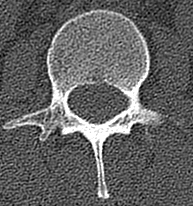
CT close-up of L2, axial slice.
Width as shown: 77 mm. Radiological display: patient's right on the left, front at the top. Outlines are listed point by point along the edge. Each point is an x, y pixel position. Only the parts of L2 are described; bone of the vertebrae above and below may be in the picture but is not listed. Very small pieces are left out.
The slice cuts L2 through the vertebral body, both pedicles, the right transverse process, both laminae with the pars regions and the spinous process. Widths on this slice: right pedicle about 7 mm, left pedicle about 5 mm. On this slice the pedicles lie about 23 mm apart.
Vertebral body of L2: outline 100,8 138,25 151,57 147,79 140,90 124,93 106,85 70,92 52,88 45,65 51,38 67,19.
The right pedicle of L2 is at outline 52,88 70,92 68,104 71,111 54,111 42,114 41,109 48,105 51,100.
Left pedicle of L2: outline 135,90 139,90 140,101 147,109 127,111 125,110 128,105 128,99 124,93.
The right transverse process of L2 is at outline 39,110 42,116 38,125 26,125 12,130 2,128 8,120.
The right lamina and pars region of L2 is at outline 53,111 72,111 98,123 99,144 91,144 81,133 62,136 59,129 40,141 41,130 37,126 42,114.
The left lamina and pars region of L2 is at outline 142,109 153,110 158,113 157,125 151,126 148,129 152,134 152,140 148,140 144,127 138,124 134,126 128,135 115,134 104,144 99,143 98,123 105,122 121,111 138,111.
The spinous process of L2 is at outline 100,143 104,144 103,156 109,199 99,199 96,194 96,169 91,144.